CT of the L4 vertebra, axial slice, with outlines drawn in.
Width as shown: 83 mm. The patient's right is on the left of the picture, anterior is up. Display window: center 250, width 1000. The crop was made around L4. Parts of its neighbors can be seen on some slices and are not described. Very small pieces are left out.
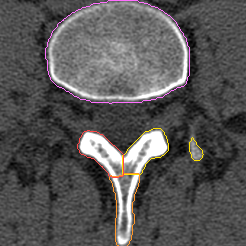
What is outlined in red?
The right lamina of L4.
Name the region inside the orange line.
The spinous process of L4.
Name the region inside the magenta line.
The vertebral body of L4.